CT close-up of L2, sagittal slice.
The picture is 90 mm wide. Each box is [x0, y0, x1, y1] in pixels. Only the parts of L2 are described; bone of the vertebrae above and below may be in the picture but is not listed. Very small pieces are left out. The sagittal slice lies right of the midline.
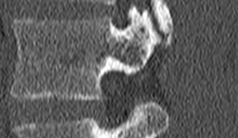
Findings: Of L2, the slice shows the vertebral body, the right pedicle, the right superior articular process and the right lamina and pars region.
The vertebral body of L2 is at box [8, 17, 113, 101].
The right pedicle of L2 is at box [102, 25, 129, 73].
Right superior articular process of L2: box [127, 5, 173, 47].
Right lamina and pars region of L2: box [126, 29, 155, 75].